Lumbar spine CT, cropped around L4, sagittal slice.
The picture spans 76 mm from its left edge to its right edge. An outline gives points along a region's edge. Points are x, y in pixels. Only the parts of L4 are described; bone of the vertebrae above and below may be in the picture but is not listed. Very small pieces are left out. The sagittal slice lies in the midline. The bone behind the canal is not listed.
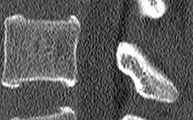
Findings: The slice cuts L4 through the vertebral body. The body is about 30 mm high at the front, 25 mm centrally and 28 mm at the back.
Position of the vertebral body of L4: outline 14,14 25,18 76,16 82,31 77,45 75,87 63,87 61,81 28,81 20,89 7,89 1,84 4,20.